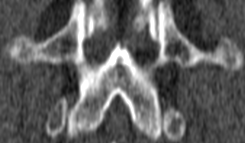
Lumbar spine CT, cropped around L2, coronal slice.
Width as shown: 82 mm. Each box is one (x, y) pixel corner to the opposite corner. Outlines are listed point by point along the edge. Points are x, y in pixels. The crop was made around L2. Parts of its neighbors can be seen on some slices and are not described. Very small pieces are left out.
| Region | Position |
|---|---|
| right transverse process of L2 | box (3, 35) to (47, 65) |
| left transverse process of L2 | box (194, 38) to (244, 71) |
| right superior articular process of L2 | box (61, 0) to (88, 44) |
| left superior articular process of L2 | box (155, 0) to (180, 48) |
| right lamina and pars region of L2 | outline 62,29 71,44 84,44 86,56 97,63 104,61 120,43 120,97 114,100 97,130 90,124 84,102 78,97 78,76 72,64 42,63 47,40 |
| left lamina and pars region of L2 | outline 180,31 194,46 198,64 189,71 182,71 173,62 169,62 155,73 160,105 151,115 147,134 140,132 132,124 129,111 120,97 120,43 126,43 140,66 147,66 155,59 159,47 168,48 176,43 |
| right inferior articular process of L2 | box (68, 97) to (93, 138) |
| left inferior articular process of L2 | box (147, 105) to (163, 141) |
Of L2, the slice shows both transverse processes, both superior articular processes, both laminae with the pars regions and both inferior articular processes.